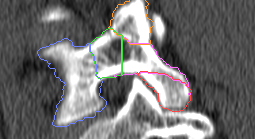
Lumbar spine CT, cropped around L5, sagittal slice, with regions outlined in color.
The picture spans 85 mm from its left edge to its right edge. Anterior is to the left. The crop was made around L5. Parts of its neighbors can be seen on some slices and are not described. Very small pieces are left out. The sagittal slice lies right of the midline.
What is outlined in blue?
The vertebral body of L5.
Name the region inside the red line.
The right inferior articular process of L5.
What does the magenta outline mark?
The right lamina and pars region of L5.
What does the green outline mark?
The right pedicle of L5.
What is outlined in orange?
The right superior articular process of L5.